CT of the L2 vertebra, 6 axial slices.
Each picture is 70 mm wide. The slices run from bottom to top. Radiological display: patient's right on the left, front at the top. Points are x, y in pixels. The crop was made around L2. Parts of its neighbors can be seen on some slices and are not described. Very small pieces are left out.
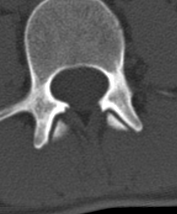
Image 1, axial, parts of L2: left inferior articular process of L2 at (114, 122).
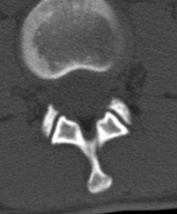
Image 2, axial, parts of L2: right lamina of L2 at (74, 136); left lamina of L2 at (105, 131); right inferior articular process of L2 at (60, 130); left inferior articular process of L2 at (120, 126); spinous process of L2 at (99, 181).
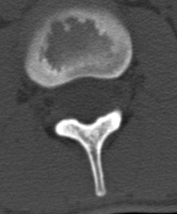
Image 3, axial, parts of L2: vertebral body of L2 at (104, 51); right lamina of L2 at (72, 128); left lamina of L2 at (103, 126); spinous process of L2 at (93, 152).
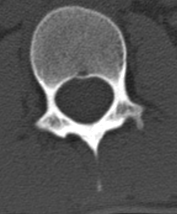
Image 4, axial, parts of L2: vertebral body of L2 at (72, 42); right pedicle of L2 at (52, 107); left pedicle of L2 at (120, 95); right lamina and pars region of L2 at (59, 124); left lamina and pars region of L2 at (115, 117); spinous process of L2 at (94, 147).
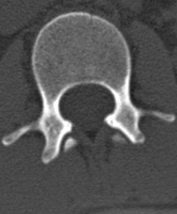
Image 5, axial, parts of L2: vertebral body of L2 at (75, 48); right pedicle of L2 at (48, 105); left pedicle of L2 at (121, 95); right transverse process of L2 at (10, 139); left transverse process of L2 at (167, 117); right superior articular process of L2 at (59, 129); left superior articular process of L2 at (128, 126); right lamina and pars region of L2 at (45, 120); left lamina and pars region of L2 at (130, 110).
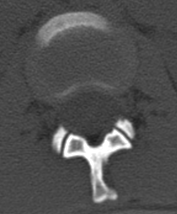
Image 6, axial, parts of L2: vertebral body of L2 at (57, 26); right superior articular process of L2 at (61, 132); left superior articular process of L2 at (125, 125).
Summary: On image 5 the right pedicle is about 7 mm wide. Midline anteroposterior diameter of the bony canal: about 18 mm. The body is about 38 mm wide and 27 mm deep at mid-height.